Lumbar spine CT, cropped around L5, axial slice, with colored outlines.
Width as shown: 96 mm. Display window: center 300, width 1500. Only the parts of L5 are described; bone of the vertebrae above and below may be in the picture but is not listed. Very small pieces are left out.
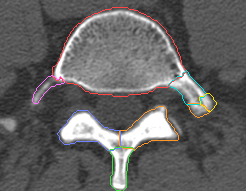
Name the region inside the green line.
The spinous process of L5.
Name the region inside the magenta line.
The right pedicle of L5.
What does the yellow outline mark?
The left transverse process of L5.
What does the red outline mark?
The vertebral body of L5.
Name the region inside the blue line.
The right lamina and pars region of L5.
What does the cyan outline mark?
The left pedicle of L5.